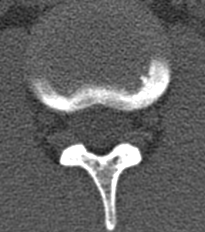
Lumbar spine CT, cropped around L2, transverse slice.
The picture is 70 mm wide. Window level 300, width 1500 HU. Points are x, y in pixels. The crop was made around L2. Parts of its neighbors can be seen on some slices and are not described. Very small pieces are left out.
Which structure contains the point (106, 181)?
The spinous process of L2.
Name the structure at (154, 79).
The vertebral body of L2.
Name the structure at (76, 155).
The right lamina of L2.
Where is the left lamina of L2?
(124, 155).
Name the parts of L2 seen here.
The vertebral body, both laminae and the spinous process.